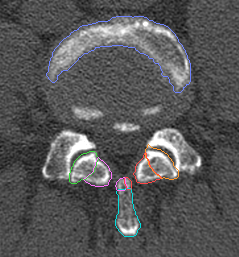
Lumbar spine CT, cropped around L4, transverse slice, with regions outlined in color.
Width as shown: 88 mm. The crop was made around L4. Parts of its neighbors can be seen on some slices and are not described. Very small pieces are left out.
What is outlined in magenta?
The right lamina of L4.
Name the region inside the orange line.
The left inferior articular process of L4.
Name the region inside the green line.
The right inferior articular process of L4.
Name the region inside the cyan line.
The spinous process of L4.
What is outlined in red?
The left lamina of L4.
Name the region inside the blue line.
The vertebral body of L4.